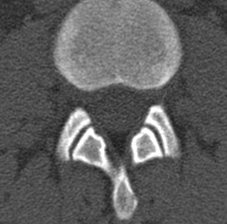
Lumbar spine CT, cropped around L2, transverse slice.
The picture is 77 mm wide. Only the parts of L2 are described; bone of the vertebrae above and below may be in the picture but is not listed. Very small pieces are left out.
The slice cuts L2 through both laminae, both inferior articular processes and the spinous process.